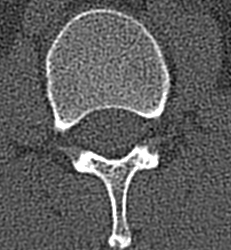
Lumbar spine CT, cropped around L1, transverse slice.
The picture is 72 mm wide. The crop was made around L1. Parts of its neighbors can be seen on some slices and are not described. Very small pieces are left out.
Findings: Parts of L1 on this slice: the vertebral body, the right pedicle, the right lamina and pars region, the left lamina and the spinous process.